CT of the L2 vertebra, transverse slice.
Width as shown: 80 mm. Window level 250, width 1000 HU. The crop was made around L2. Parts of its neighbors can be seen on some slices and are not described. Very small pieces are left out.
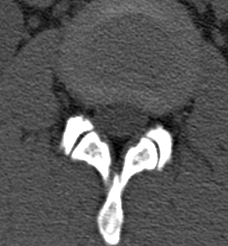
- Parts of L2 on this slice: both laminae, both inferior articular processes and the spinous process.